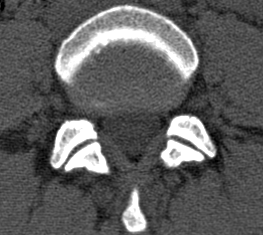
Lumbar spine CT, cropped around L4, transverse slice.
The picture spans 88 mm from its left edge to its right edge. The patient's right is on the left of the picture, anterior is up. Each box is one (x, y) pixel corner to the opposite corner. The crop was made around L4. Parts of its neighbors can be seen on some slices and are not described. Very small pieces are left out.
The slice cuts L4 through the vertebral body, the right lamina, both inferior articular processes and the spinous process.
{"vertebral body of L4": "box (54, 4) to (199, 83)", "right lamina of L4": "box (89, 154) to (109, 174)", "right inferior articular process of L4": "box (63, 142) to (103, 172)", "left inferior articular process of L4": "box (163, 140) to (204, 167)", "spinous process of L4": "box (122, 191) to (147, 233)"}